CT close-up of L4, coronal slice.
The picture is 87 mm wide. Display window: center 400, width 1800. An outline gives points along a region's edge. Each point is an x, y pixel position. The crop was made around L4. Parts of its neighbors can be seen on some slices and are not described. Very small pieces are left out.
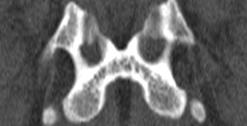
Right superior articular process of L4: outline (66, 2) (76, 2) (88, 12) (84, 42) (66, 44) (59, 37) (57, 28).
Position of the left superior articular process of L4: outline (166, 0) (178, 1) (187, 22) (185, 34) (180, 39) (163, 39) (146, 33) (148, 17) (156, 17) (152, 8).
Right lamina and pars region of L4: outline (57, 30) (59, 36) (67, 44) (83, 42) (82, 53) (92, 65) (97, 63) (101, 56) (99, 46) (101, 36) (111, 39) (118, 49) (122, 50) (122, 79) (120, 78) (109, 86) (106, 103) (98, 116) (93, 116) (85, 94) (81, 90) (71, 90) (75, 73) (68, 53) (64, 50) (59, 50) (49, 61) (42, 62) (41, 60) (42, 50).
Left lamina and pars region of L4: outline (187, 25) (193, 31) (197, 44) (194, 47) (188, 47) (178, 42) (173, 46) (171, 51) (172, 72) (179, 86) (164, 91) (158, 111) (154, 113) (144, 101) (138, 85) (128, 79) (122, 79) (122, 50) (132, 36) (142, 31) (145, 27) (147, 34) (142, 40) (142, 52) (148, 61) (154, 62) (162, 54) (165, 39) (181, 38).
Right inferior articular process of L4: outline (70, 89) (82, 90) (87, 96) (94, 117) (91, 121) (85, 124) (67, 121) (62, 103).
Position of the left inferior articular process of L4: outline (179, 86) (187, 93) (187, 106) (182, 118) (178, 121) (161, 118) (157, 112) (164, 90).
Findings: The slice cuts L4 through both superior articular processes, both laminae with the pars regions and both inferior articular processes.